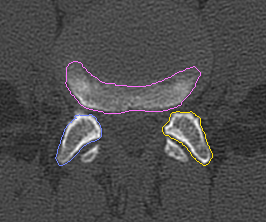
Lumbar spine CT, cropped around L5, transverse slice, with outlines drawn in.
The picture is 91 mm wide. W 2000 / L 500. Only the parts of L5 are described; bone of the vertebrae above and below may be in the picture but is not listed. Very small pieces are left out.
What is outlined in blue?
The right superior articular process of L5.
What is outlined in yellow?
The left superior articular process of L5.
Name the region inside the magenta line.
The vertebral body of L5.